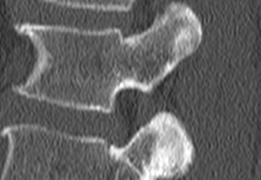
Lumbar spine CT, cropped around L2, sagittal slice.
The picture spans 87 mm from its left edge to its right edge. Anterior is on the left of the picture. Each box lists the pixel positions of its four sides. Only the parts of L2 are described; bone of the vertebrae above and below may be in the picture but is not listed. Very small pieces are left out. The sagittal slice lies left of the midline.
Findings: The slice cuts L2 through the vertebral body, the left pedicle, the left superior articular process, the left lamina and pars region and the left inferior articular process.
The vertebral body of L2 is at box left=13, top=23, right=129, bottom=113.
Position of the left pedicle of L2: box left=120, top=35, right=141, bottom=91.
The left superior articular process of L2 is at box left=142, top=2, right=203, bottom=62.
The left lamina and pars region of L2 is at box left=140, top=35, right=180, bottom=93.
Position of the left inferior articular process of L2: box left=168, top=116, right=187, bottom=140.